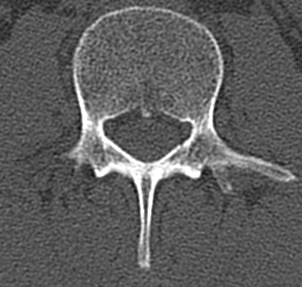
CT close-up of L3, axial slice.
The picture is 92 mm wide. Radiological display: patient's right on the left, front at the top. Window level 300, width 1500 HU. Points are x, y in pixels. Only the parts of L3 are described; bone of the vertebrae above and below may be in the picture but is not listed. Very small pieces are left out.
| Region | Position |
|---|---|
| vertebral body of L3 | (150, 60) |
| right pedicle of L3 | (91, 134) |
| left pedicle of L3 | (199, 137) |
| left transverse process of L3 | (275, 172) |
| right lamina and pars region of L3 | (102, 160) |
| left lamina and pars region of L3 | (191, 162) |
| spinous process of L3 | (145, 194) |
Of L3, the slice shows the vertebral body, both pedicles, the left transverse process, both laminae with the pars regions and the spinous process. On this slice the right pedicle is about 7 mm wide.